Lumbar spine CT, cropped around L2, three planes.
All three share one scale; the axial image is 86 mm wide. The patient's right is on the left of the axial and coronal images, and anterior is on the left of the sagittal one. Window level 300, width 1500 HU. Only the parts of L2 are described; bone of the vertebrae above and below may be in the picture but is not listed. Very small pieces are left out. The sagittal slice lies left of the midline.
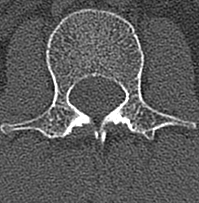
Image 1, axial, parts of L2: the vertebral body, both pedicles, both transverse processes, both laminae with the pars regions and the spinous process.
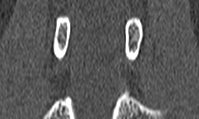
Image 2, coronal, parts of L2: both pedicles.
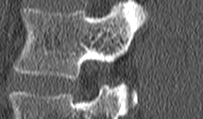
Image 3, sagittal, parts of L2: the vertebral body, the left pedicle, the left superior articular process, the left lamina and pars region and the left inferior articular process.
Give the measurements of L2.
Width of the left pedicle on image 1: about 8 mm.